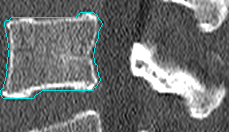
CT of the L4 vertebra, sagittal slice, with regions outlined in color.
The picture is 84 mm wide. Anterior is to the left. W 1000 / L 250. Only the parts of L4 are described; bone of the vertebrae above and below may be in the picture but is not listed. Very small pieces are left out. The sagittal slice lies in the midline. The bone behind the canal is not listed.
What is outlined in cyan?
The vertebral body of L4.